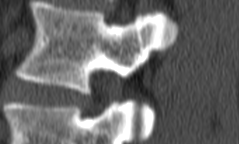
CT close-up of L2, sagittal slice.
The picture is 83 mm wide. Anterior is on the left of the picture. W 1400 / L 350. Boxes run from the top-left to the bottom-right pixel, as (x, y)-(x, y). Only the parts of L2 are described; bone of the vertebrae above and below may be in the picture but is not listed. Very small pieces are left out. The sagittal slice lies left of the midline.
- Parts of L2 on this slice: the vertebral body, the left pedicle, the left superior articular process, the left lamina and pars region and the left inferior articular process.
Vertebral body of L2: box (14, 0)-(108, 94).
The left pedicle of L2 is at box (98, 24)-(123, 74).
The left superior articular process of L2 is at box (125, 10)-(175, 54).
Left lamina and pars region of L2: box (120, 25)-(150, 77).
Position of the left inferior articular process of L2: box (138, 102)-(156, 141).